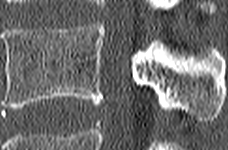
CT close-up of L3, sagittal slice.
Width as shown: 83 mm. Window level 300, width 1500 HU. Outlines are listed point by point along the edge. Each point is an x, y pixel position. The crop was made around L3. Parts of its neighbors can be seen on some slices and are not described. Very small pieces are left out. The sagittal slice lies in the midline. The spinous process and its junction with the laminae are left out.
- Of L3, the slice shows the vertebral body.
- Body height: about 30 mm anterior, 26 mm central, 30 mm posterior.
- The bony canal measures about 11 mm from front to back in the midline.
The vertebral body of L3 is at outline 93,21 107,28 101,53 104,102 96,107 73,99 40,101 1,118 5,52 0,32 11,27 76,27.